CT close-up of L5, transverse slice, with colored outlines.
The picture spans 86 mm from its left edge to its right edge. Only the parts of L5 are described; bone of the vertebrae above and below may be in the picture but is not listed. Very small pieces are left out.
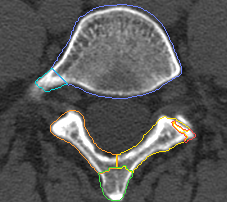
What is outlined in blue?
The vertebral body of L5.
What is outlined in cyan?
The right pedicle of L5.
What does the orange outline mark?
The right lamina and pars region of L5.
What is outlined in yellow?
The left lamina of L5.
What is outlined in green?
The spinous process of L5.
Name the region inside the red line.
The left inferior articular process of L5.